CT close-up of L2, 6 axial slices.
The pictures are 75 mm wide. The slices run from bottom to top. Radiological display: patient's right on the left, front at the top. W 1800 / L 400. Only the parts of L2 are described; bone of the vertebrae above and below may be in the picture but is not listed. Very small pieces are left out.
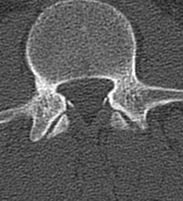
Image 1, axial, parts of L2: both inferior articular processes.
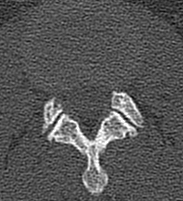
Image 2, axial, parts of L2: both laminae, both inferior articular processes and the spinous process.
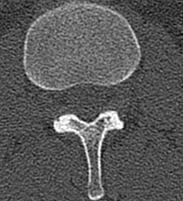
Image 3, axial, parts of L2: the vertebral body, both laminae and the spinous process.
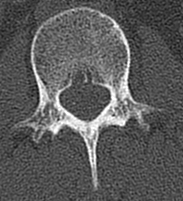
Image 4, axial, parts of L2: the vertebral body, both pedicles, both transverse processes, both laminae with the pars regions and the spinous process.
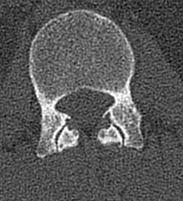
Image 5, axial, parts of L2: the vertebral body, both pedicles, both superior articular processes and both laminae with the pars regions.
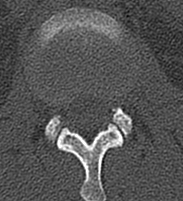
Image 6, axial, parts of L2: the vertebral body and both superior articular processes.
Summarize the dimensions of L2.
Summary: Widths on image 4: right pedicle about 9 mm, left pedicle about 8 mm. The interpedicular distance on image 4 is about 20 mm. Midline anteroposterior diameter of the bony canal: about 15 mm. The body is about 41 mm wide and 32 mm deep at mid-height.